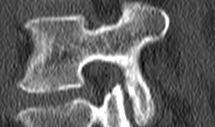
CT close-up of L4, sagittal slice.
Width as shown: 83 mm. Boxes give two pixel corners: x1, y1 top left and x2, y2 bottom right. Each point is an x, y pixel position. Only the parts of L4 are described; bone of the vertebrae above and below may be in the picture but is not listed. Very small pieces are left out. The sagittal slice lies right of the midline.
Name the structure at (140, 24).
The right superior articular process of L4.
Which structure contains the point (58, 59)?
The vertebral body of L4.
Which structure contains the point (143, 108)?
The right inferior articular process of L4.
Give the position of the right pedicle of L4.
Box x1=85 y1=24 x2=114 y2=63.